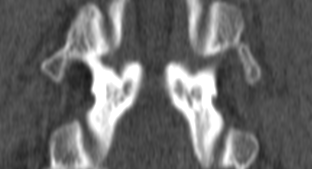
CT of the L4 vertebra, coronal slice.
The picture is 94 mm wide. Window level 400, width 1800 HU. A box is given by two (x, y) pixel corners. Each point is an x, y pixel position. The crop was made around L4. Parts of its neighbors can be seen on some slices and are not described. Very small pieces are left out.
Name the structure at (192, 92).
The left lamina and pars region of L4.
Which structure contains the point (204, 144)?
The left inferior articular process of L4.
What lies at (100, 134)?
The right inferior articular process of L4.
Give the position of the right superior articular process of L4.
Box (66, 2)-(112, 55).
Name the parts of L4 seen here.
Both superior articular processes, both laminae with the pars regions and both inferior articular processes.